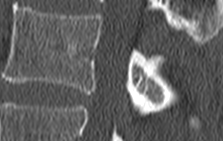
CT close-up of L2, sagittal slice.
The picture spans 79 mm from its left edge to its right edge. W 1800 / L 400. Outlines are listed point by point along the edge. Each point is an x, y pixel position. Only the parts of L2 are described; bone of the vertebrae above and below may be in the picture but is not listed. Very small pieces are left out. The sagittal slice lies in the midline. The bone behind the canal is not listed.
Findings: Parts of L2 on this slice: the vertebral body. The body is about 29 mm high at the front, 25 mm centrally and 29 mm at the back. Midline anteroposterior diameter of the bony canal: about 12 mm.
The vertebral body of L2 is at outline 15,2 41,13 103,16 93,95 61,84 2,81.